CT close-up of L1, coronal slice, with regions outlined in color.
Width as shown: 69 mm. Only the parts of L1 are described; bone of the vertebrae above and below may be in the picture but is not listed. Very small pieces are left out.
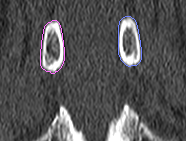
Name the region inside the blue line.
The left pedicle of L1.
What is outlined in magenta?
The right pedicle of L1.